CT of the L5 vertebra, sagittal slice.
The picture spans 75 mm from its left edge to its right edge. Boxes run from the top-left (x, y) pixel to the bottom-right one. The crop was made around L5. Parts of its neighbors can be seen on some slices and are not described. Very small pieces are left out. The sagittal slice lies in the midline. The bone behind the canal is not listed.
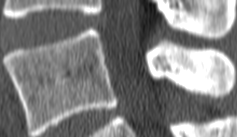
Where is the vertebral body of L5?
Box (0, 24) to (117, 136).
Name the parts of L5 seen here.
The vertebral body.
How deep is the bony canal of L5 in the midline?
Midline anteroposterior diameter of the bony canal: about 13 mm.